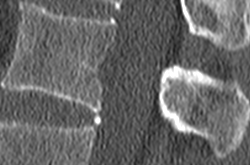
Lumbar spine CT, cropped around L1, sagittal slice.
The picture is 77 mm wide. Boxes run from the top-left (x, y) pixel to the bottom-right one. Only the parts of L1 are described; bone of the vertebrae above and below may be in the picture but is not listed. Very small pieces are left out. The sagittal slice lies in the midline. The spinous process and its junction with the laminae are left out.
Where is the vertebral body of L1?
Box (0, 0) to (118, 123).
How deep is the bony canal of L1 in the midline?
Midline anteroposterior diameter of the bony canal: about 18 mm.